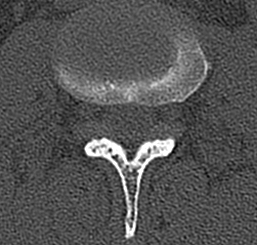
CT of the L3 vertebra, transverse slice.
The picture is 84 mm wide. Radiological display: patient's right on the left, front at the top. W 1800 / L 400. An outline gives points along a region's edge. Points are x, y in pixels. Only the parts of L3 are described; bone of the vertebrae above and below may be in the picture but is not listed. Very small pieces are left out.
The slice cuts L3 through the vertebral body, both laminae and the spinous process.
{"vertebral body of L3": "outline 187,28 199,38 211,67 203,85 181,103 105,105 75,97 60,83 60,70 68,65 101,79 153,73 167,64 168,33", "right lamina of L3": "outline 103,137 117,141 128,150 130,172 117,172 106,160 85,155 84,145 91,139", "left lamina of L3": "outline 168,137 175,139 175,148 170,155 155,159 144,172 130,172 130,159 144,141", "spinous process of L3": "outline 118,171 144,172 137,229 132,239 125,239 125,202"}